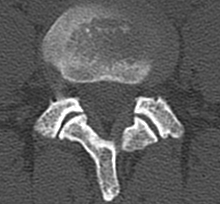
Lumbar spine CT, cropped around L4, transverse slice.
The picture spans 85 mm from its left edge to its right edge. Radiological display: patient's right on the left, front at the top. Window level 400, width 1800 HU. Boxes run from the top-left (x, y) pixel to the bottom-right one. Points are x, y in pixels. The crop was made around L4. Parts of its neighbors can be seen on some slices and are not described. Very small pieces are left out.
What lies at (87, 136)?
The right lamina of L4.
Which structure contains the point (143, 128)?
The left inferior articular process of L4.
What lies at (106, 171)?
The spinous process of L4.
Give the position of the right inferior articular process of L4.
Box (58, 113) to (88, 140).